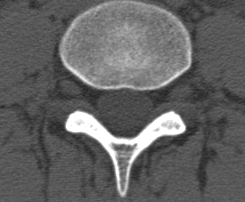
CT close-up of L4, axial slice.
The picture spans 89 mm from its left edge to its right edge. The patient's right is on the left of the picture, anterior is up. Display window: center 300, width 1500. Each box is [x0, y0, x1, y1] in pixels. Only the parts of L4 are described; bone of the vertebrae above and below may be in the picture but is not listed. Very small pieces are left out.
Parts of L4 on this slice: the vertebral body, both laminae and the spinous process.
{"vertebral body of L4": "box [58, 0, 193, 91]", "right lamina of L4": "box [64, 110, 125, 155]", "left lamina of L4": "box [123, 110, 186, 156]", "spinous process of L4": "box [110, 153, 137, 198]"}